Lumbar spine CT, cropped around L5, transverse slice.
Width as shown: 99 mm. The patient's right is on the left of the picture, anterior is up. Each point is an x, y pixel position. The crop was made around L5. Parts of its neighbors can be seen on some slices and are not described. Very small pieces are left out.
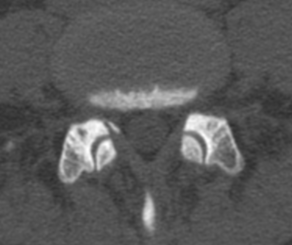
Findings: The slice cuts L5 through the vertebral body, both superior articular processes and the spinous process.
Vertebral body of L5: (153, 96).
Right superior articular process of L5: (76, 157).
The left superior articular process of L5 is at (222, 150).
Position of the spinous process of L5: (149, 211).